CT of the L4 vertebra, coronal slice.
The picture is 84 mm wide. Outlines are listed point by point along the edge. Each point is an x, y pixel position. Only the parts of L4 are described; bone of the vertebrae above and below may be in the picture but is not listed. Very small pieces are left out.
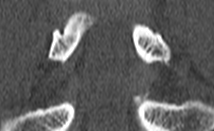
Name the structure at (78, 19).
The vertebral body of L4.
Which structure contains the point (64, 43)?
The right pedicle of L4.
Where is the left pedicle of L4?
Outline 135,24 146,25 162,35 170,55 168,63 145,63 140,59 133,45 132,29.
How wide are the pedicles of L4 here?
Widths on this slice: right pedicle about 11 mm, left pedicle about 12 mm.